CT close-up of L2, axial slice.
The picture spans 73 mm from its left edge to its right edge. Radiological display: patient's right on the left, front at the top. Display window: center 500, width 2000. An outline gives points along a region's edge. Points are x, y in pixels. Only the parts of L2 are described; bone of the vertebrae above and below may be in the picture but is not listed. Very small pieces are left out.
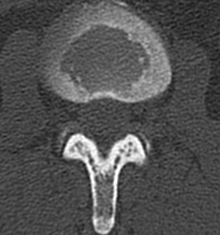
{"vertebral body of L2": "outline (112, 1) (124, 2) (160, 36) (172, 65) (171, 84) (160, 96) (137, 104) (109, 99) (79, 104) (63, 99) (47, 82) (47, 69) (57, 61) (75, 80) (80, 76) (84, 81) (90, 81) (94, 74) (99, 78) (102, 72) (111, 75) (118, 68) (136, 67) (137, 45) (112, 29) (99, 26) (68, 43) (78, 17) (95, 11) (101, 2)", "right lamina of L2": "outline (75, 132) (96, 142) (100, 153) (106, 156) (106, 174) (88, 174) (82, 162) (63, 157) (66, 141)", "left lamina of L2": "outline (128, 133) (137, 135) (143, 142) (148, 155) (147, 163) (143, 166) (128, 163) (120, 174) (106, 174) (108, 150) (114, 142)", "spinous process of L2": "outline (115, 173) (119, 174) (116, 225) (109, 234) (99, 234) (92, 225) (88, 174)"}
The slice cuts L2 through the vertebral body, both laminae and the spinous process.